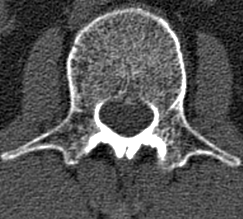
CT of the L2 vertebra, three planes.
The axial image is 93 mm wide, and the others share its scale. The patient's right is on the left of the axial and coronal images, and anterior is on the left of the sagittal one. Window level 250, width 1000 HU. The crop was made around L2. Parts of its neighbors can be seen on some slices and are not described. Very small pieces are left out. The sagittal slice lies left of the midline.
Image 1, axial, parts of L2: the vertebral body, both pedicles, both transverse processes, both superior articular processes and both laminae with the pars regions.
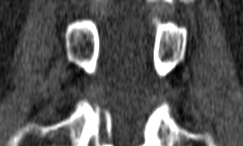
Image 2, coronal, parts of L2: the vertebral body and both pedicles.
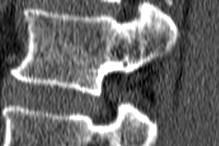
Image 3, sagittal, parts of L2: the vertebral body, the left pedicle, the left superior articular process and the left lamina and pars region.
Widths on image 1: right pedicle about 12 mm, left pedicle about 12 mm. On image 1 the pedicles lie about 20 mm apart. Midline anteroposterior diameter of the bony canal: about 13 mm.